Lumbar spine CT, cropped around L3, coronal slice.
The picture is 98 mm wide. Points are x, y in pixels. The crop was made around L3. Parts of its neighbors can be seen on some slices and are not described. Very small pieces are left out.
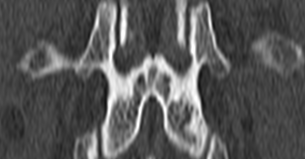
Of L3, the slice shows both transverse processes, both superior articular processes, both laminae with the pars regions and both inferior articular processes.
Position of the right transverse process of L3: (44, 58).
Position of the left transverse process of L3: (284, 56).
Right superior articular process of L3: (104, 31).
Position of the left superior articular process of L3: (201, 34).
Position of the right lamina and pars region of L3: (127, 94).
The left lamina and pars region of L3 is at (177, 94).
The right inferior articular process of L3 is at (112, 144).
The left inferior articular process of L3 is at (195, 136).